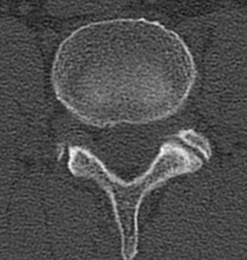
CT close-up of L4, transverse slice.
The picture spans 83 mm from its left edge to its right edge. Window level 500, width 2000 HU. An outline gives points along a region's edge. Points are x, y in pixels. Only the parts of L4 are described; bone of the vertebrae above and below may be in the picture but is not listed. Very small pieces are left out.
Parts of L4 on this slice: the vertebral body, both laminae, both inferior articular processes and the spinous process.
The vertebral body of L4 is at outline (119, 15) (157, 18) (177, 29) (198, 56) (200, 87) (169, 119) (88, 127) (68, 119) (54, 100) (49, 63) (68, 30).
Right lamina of L4: outline (74, 145) (89, 148) (113, 172) (125, 178) (126, 195) (108, 198) (90, 180) (74, 177) (67, 167) (77, 155) (71, 147).
The left lamina of L4 is at outline (169, 140) (177, 143) (172, 154) (185, 174) (172, 179) (144, 199) (126, 195) (125, 179) (131, 179) (142, 172) (156, 155) (160, 145).
Right inferior articular process of L4: outline (70, 148) (77, 151) (77, 156) (71, 166) (67, 167) (66, 164).
Position of the left inferior articular process of L4: outline (177, 143) (198, 155) (204, 166) (185, 175) (171, 155).
Spinous process of L4: outline (121, 195) (143, 198) (138, 215) (138, 254) (133, 259) (121, 258) (120, 236) (110, 216) (109, 197).